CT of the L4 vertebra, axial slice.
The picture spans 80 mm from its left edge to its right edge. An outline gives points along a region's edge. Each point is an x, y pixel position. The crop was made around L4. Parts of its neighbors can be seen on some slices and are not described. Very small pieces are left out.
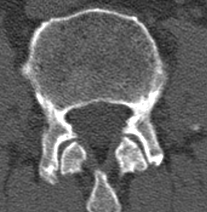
- The slice cuts L4 through the vertebral body, both pedicles, both superior articular processes and the left lamina and pars region.
The vertebral body of L4 is at outline 87,7 132,14 146,24 166,65 161,97 68,111 37,102 20,72 33,32 51,17.
Position of the right pedicle of L4: outline 41,105 66,108 69,111 63,120 45,121.
The left pedicle of L4 is at outline 151,95 159,95 159,100 149,116 132,115 131,111 123,106 126,102.
Position of the right superior articular process of L4: outline 59,121 71,123 78,137 64,143 59,149 57,181 53,185 40,178 37,164 42,152 44,128.
Position of the left superior articular process of L4: outline 132,116 155,125 158,140 164,151 164,160 160,166 149,164 136,138 122,133 126,120.
Position of the left lamina and pars region of L4: outline 131,114 133,115 146,115 147,116 150,115 152,119 152,122 155,125 146,120 139,118 135,118 133,116 130,117.